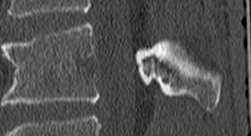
Lumbar spine CT, cropped around L2, sagittal slice.
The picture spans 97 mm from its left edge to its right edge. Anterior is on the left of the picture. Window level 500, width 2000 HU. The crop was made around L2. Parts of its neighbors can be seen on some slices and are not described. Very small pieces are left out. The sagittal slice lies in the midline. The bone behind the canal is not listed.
The slice cuts L2 through the vertebral body. The body is about 25 mm high at the front, 26 mm centrally and 31 mm at the back. Midline anteroposterior diameter of the bony canal: about 15 mm.